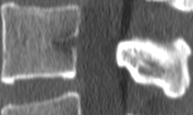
CT of the L4 vertebra, sagittal slice.
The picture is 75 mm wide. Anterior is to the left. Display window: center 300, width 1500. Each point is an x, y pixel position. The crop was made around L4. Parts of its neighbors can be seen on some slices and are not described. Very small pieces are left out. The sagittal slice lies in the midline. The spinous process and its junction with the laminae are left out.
- The slice cuts L4 through the vertebral body.
- The body is about 32 mm high at the front, 26 mm centrally and 29 mm at the back.
- The bony canal measures about 15 mm from front to back in the midline.
Position of the vertebral body of L4: (35, 42).